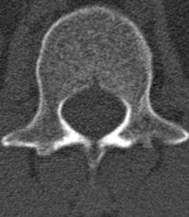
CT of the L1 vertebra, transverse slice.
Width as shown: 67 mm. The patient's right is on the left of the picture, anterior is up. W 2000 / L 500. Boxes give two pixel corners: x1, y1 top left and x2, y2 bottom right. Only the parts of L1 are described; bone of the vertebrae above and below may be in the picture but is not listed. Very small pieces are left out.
Parts of L1 on this slice: the vertebral body, both pedicles, both transverse processes and both laminae with the pars regions. Widths on this slice: right pedicle about 8 mm, left pedicle about 10 mm.
The vertebral body of L1 is at box x1=34 y1=5 x2=153 y2=103.
Right pedicle of L1: box x1=31 y1=99 x2=65 y2=123.
The left pedicle of L1 is at box x1=121 y1=97 x2=159 y2=119.
Position of the right transverse process of L1: box x1=0 y1=124 x2=30 y2=147.
The left transverse process of L1 is at box x1=158 y1=117 x2=188 y2=145.
The right lamina and pars region of L1 is at box x1=28 y1=120 x2=92 y2=156.
Position of the left lamina and pars region of L1: box x1=98 y1=118 x2=162 y2=153.